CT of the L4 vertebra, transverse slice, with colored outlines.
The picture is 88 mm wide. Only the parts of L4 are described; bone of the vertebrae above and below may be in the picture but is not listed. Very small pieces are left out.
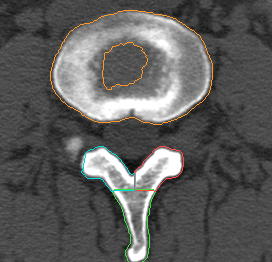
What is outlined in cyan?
The right lamina of L4.
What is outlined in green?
The spinous process of L4.
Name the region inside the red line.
The left lamina of L4.
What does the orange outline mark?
The vertebral body of L4.